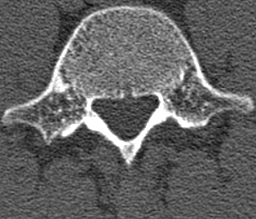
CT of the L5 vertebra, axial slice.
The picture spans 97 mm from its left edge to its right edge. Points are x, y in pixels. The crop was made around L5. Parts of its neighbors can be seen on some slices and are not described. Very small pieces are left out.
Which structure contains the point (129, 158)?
The spinous process of L5.
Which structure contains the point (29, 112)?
The right transverse process of L5.
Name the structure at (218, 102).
The left transverse process of L5.
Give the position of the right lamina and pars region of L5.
(57, 121).
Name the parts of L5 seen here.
The vertebral body, both pedicles, both transverse processes, both laminae with the pars regions and the spinous process.